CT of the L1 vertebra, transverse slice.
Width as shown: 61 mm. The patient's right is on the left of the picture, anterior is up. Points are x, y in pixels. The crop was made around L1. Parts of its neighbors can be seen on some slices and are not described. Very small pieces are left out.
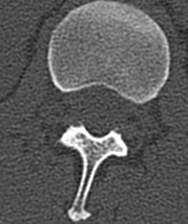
Parts of L1 on this slice: the vertebral body, both laminae and the spinous process.
{"vertebral body of L1": "(113, 45)", "right lamina of L1": "(77, 137)", "left lamina of L1": "(112, 144)", "spinous process of L1": "(77, 212)"}